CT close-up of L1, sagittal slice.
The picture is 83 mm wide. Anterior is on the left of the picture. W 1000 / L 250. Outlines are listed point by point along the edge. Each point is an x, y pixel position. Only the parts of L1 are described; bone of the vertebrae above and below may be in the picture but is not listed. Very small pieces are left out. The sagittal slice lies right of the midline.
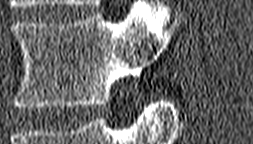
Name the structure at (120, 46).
The right pedicle of L1.
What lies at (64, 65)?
The vertebral body of L1.
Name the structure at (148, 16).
The right superior articular process of L1.
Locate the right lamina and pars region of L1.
Outline (128, 30) (152, 33) (164, 50) (138, 78) (132, 75) (132, 43).
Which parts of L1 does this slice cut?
The vertebral body, the right pedicle, the right superior articular process and the right lamina and pars region.